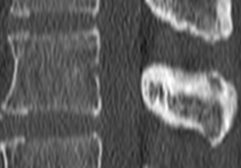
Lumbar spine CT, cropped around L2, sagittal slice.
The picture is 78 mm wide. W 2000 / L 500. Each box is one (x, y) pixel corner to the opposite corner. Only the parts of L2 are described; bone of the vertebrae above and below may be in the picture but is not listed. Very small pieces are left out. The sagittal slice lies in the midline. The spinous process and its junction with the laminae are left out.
Findings: Parts of L2 on this slice: the vertebral body. The body is about 27 mm high at the front, 25 mm centrally and 29 mm at the back.
Vertebral body of L2: box (1, 26) to (103, 119).